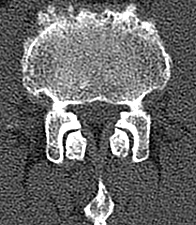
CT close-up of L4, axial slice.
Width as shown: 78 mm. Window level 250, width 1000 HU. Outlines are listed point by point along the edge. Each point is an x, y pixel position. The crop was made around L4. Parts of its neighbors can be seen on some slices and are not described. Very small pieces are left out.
The vertebral body of L4 is at outline (131, 5) (142, 20) (155, 24) (170, 56) (170, 77) (163, 87) (120, 104) (69, 105) (27, 91) (21, 60) (25, 42) (38, 33) (40, 12) (54, 7) (66, 13) (69, 6) (76, 13) (83, 8) (122, 11).
Position of the right pedicle of L4: outline (52, 100) (69, 104) (65, 111) (49, 113).
Position of the left pedicle of L4: outline (137, 98) (143, 98) (144, 112) (133, 112) (125, 105) (120, 105).
Right superior articular process of L4: outline (63, 111) (75, 114) (81, 128) (64, 135) (64, 161) (55, 164) (46, 158) (45, 120) (53, 113).
Left superior articular process of L4: outline (130, 110) (142, 114) (150, 124) (149, 158) (140, 163) (132, 160) (132, 135) (116, 127) (119, 114).
Findings: The slice cuts L4 through the vertebral body, both pedicles and both superior articular processes.